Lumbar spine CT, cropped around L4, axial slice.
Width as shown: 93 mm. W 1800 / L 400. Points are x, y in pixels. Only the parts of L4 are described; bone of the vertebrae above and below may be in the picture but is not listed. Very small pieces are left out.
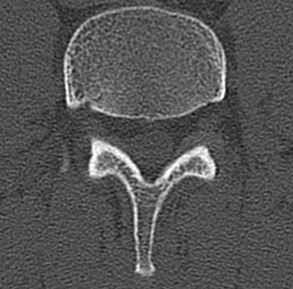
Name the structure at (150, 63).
The vertebral body of L4.
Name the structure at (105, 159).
The right lamina of L4.
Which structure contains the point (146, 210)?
The spinous process of L4.
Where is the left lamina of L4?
(197, 161).